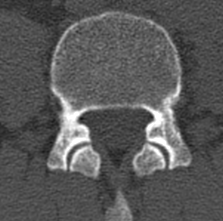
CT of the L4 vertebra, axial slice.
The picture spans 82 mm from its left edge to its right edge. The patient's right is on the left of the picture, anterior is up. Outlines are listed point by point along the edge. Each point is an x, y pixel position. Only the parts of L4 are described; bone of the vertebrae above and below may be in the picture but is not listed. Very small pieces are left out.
Findings: Of L4, the slice shows the vertebral body, both pedicles, both superior articular processes and both laminae with the pars regions. The interpedicular distance on this slice is about 26 mm.
Vertebral body of L4: outline 104,10 150,17 167,29 183,65 179,98 148,111 83,113 54,97 49,67 57,40 74,20.
Right pedicle of L4: outline 60,104 82,110 84,114 79,120 60,121 58,119 58,113 61,110.
The left pedicle of L4 is at outline 176,98 179,99 175,109 176,122 160,123 153,121 148,112 149,108 162,101.
The right superior articular process of L4 is at outline 78,123 90,128 92,141 77,146 71,152 66,172 50,171 46,160 57,134.
The left superior articular process of L4 is at outline 149,122 164,124 180,131 194,156 190,167 168,169 165,150 158,145 148,143 145,139 144,129.
The right lamina and pars region of L4 is at outline 74,120 79,120 79,123 63,130 58,134 59,121.
Position of the left lamina and pars region of L4: outline 150,121 159,121 161,123 164,123 167,121 170,122 176,122 178,126 178,130 174,130 169,127 167,127 163,124 151,123.